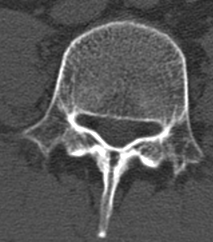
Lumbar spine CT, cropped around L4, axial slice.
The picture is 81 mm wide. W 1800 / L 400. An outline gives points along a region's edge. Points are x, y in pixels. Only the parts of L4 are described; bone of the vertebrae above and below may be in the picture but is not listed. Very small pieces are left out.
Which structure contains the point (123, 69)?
The vertebral body of L4.
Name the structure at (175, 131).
The left pedicle of L4.
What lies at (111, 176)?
The spinous process of L4.
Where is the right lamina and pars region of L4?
Outline (40, 122) (75, 127) (83, 124) (96, 130) (116, 145) (113, 166) (95, 163) (88, 156) (70, 158) (60, 146) (47, 162) (36, 145).
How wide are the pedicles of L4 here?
On this slice the right pedicle is about 13 mm wide and the left pedicle about 12 mm.